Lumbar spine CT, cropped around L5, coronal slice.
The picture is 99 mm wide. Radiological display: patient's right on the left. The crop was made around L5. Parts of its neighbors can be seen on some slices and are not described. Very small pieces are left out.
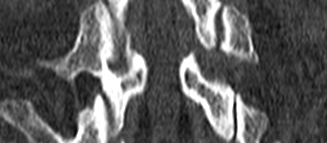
Findings: Parts of L5 on this slice: both superior articular processes, both laminae with the pars regions and both inferior articular processes.